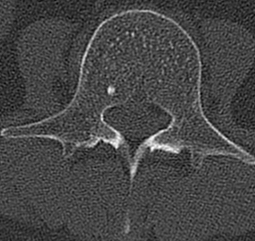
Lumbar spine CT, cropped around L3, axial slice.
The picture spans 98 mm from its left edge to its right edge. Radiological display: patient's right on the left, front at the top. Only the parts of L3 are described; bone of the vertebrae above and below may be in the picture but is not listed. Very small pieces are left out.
Findings: The slice cuts L3 through the vertebral body, both pedicles, both transverse processes, both laminae with the pars regions and the spinous process. Widths on this slice: right pedicle about 14 mm, left pedicle about 13 mm. The interpedicular distance on this slice is about 25 mm.